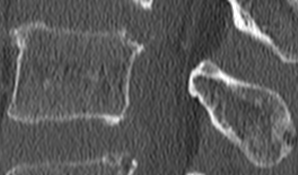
CT of the L4 vertebra, sagittal slice.
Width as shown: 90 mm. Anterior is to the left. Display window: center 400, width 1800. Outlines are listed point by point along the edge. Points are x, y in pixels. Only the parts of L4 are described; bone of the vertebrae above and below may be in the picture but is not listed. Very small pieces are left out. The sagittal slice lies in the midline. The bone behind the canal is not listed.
Parts of L4 on this slice: the vertebral body. The bony canal measures about 17 mm from front to back in the midline.
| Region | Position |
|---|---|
| vertebral body of L4 | outline (32, 20) (138, 33) (145, 46) (129, 81) (133, 121) (19, 126) (8, 118) (17, 51) (7, 33) |